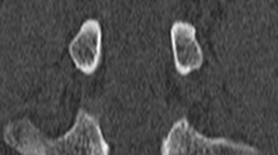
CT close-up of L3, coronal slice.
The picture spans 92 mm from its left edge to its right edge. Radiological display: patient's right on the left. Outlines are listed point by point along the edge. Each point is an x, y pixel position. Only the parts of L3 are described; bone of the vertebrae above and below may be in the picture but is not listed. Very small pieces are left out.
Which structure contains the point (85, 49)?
The right pedicle of L3.
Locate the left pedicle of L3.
Outline 175,20 195,26 204,54 202,67 191,75 179,75 173,66 170,26.
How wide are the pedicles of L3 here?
On this slice the right pedicle is about 12 mm wide and the left pedicle about 11 mm.